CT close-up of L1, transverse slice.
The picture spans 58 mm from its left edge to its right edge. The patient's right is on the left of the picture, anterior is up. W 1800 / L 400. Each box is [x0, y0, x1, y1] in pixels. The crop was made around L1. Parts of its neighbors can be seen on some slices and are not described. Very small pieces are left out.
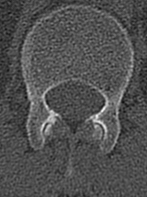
- Parts of L1 on this slice: the vertebral body, both pedicles and both superior articular processes.
Position of the vertebral body of L1: box [20, 5, 135, 97].
Right pedicle of L1: box [26, 87, 46, 105].
Left pedicle of L1: box [104, 95, 123, 107].
Right superior articular process of L1: box [26, 103, 60, 151].
Left superior articular process of L1: box [91, 103, 120, 152].